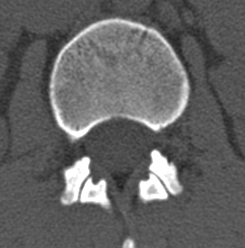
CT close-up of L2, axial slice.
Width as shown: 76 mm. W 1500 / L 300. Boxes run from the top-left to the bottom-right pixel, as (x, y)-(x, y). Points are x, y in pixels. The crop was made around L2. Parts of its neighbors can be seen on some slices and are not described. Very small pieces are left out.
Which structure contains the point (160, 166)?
The left superior articular process of L2.
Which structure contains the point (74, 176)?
The right superior articular process of L2.
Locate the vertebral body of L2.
Box (48, 17)-(191, 133).